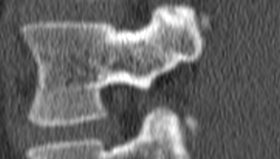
CT close-up of L4, sagittal slice.
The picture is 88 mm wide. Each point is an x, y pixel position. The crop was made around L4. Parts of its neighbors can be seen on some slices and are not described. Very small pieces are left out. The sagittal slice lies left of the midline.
Findings: The slice cuts L4 through the vertebral body, the left pedicle, the left superior articular process, the left lamina and pars region and the left inferior articular process.
Position of the vertebral body of L4: (71, 57).
Left pedicle of L4: (125, 59).
Position of the left superior articular process of L4: (176, 28).
Left lamina and pars region of L4: (156, 61).
The left inferior articular process of L4 is at (191, 123).